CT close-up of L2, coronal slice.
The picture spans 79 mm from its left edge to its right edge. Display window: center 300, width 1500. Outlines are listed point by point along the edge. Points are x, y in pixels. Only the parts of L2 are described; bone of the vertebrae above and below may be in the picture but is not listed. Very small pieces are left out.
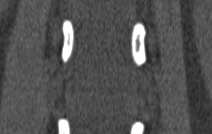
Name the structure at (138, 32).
The left pedicle of L2.
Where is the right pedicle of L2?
Outline 64,19 71,19 76,32 73,54 67,64 60,58.
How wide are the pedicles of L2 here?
On this slice the right pedicle is about 5 mm wide and the left pedicle about 6 mm.